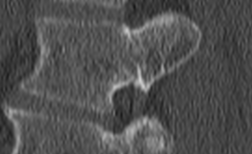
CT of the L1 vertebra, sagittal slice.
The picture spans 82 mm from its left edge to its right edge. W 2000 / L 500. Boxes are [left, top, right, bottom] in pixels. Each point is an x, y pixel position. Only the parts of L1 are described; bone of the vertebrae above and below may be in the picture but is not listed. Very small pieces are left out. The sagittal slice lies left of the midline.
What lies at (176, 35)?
The left superior articular process of L1.
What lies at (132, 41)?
The left pedicle of L1.
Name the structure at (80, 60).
The vertebral body of L1.
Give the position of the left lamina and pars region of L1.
Box [135, 27, 175, 94].
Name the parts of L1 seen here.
The vertebral body, the left pedicle, the left superior articular process and the left lamina and pars region.